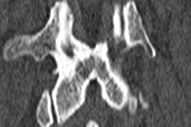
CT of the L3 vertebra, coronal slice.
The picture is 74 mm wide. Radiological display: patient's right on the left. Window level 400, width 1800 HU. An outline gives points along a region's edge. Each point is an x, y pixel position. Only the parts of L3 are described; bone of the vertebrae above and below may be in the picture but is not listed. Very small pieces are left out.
The slice cuts L3 through the right transverse process, both superior articular processes, both laminae with the pars regions and both inferior articular processes.
The right transverse process of L3 is at outline (16, 35) (36, 35) (31, 56) (7, 61) (1, 51).
Right superior articular process of L3: outline (63, 0) (68, 2) (73, 16) (72, 35) (67, 41) (49, 43) (45, 40) (43, 27) (48, 19) (51, 6) (54, 2).
The left superior articular process of L3 is at outline (127, 0) (135, 2) (143, 19) (146, 34) (142, 46) (128, 46) (122, 38) (122, 7).
The right lamina and pars region of L3 is at outline (40, 30) (50, 43) (66, 41) (73, 35) (93, 48) (93, 80) (87, 88) (85, 104) (71, 116) (66, 91) (55, 87) (53, 58) (48, 56) (36, 62) (30, 57).
The left lamina and pars region of L3 appears in 2 pieces: outline (102, 41) (108, 41) (112, 62) (120, 66) (128, 84) (122, 94) (120, 110) (110, 108) (102, 100) (100, 88) (93, 79) (93, 47); outline (146, 32) (156, 51) (154, 60) (147, 56) (141, 46) (145, 40).
The right inferior articular process of L3 is at outline (54, 86) (63, 87) (69, 97) (71, 116) (63, 126) (58, 126) (55, 119) (52, 104).
Position of the left inferior articular process of L3: outline (127, 87) (139, 98) (136, 113) (129, 113) (126, 108) (120, 109) (122, 93).